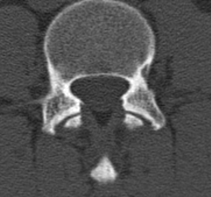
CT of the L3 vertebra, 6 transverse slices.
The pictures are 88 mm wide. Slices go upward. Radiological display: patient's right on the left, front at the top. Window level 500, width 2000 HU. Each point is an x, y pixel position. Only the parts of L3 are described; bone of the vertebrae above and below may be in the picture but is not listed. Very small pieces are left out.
Image 1, axial, parts of L3: right inferior articular process of L3 at (76, 121); left inferior articular process of L3 at (132, 121); spinous process of L3 at (104, 172).
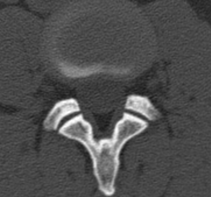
Image 2, axial, parts of L3: right lamina of L3 at (85, 134); left lamina of L3 at (121, 134); right inferior articular process of L3 at (68, 129); left inferior articular process of L3 at (137, 125); spinous process of L3 at (105, 158).
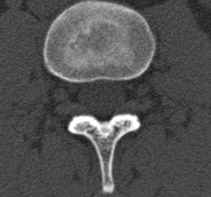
Image 3, axial, parts of L3: vertebral body of L3 at (92, 40); right lamina of L3 at (87, 125); left lamina of L3 at (119, 125); spinous process of L3 at (105, 150).
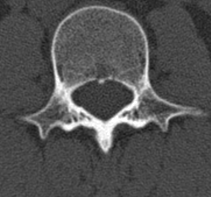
Image 4, axial, parts of L3: vertebral body of L3 at (95, 43); right pedicle of L3 at (61, 96); left pedicle of L3 at (143, 93); right transverse process of L3 at (33, 118); left transverse process of L3 at (170, 109); right lamina and pars region of L3 at (68, 118); left lamina and pars region of L3 at (138, 116); spinous process of L3 at (105, 144).
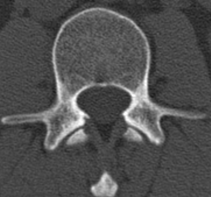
Image 5, axial, parts of L3: vertebral body of L3 at (96, 47); right pedicle of L3 at (64, 98); left pedicle of L3 at (140, 95); right transverse process of L3 at (23, 118); left transverse process of L3 at (164, 110); right superior articular process of L3 at (64, 125); left superior articular process of L3 at (135, 119); right lamina and pars region of L3 at (54, 112); left lamina and pars region of L3 at (150, 111).
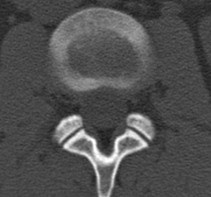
Image 6, axial, parts of L3: vertebral body of L3 at (93, 23); right superior articular process of L3 at (68, 125); left superior articular process of L3 at (143, 124).
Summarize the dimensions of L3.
Widths on image 4: right pedicle about 8 mm, left pedicle about 9 mm. On image 4 the pedicles lie about 24 mm apart. The bony canal measures about 16 mm from front to back in the midline. The vertebral body measures about 41 mm across at its waist and 33 mm from front to back.